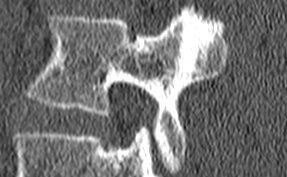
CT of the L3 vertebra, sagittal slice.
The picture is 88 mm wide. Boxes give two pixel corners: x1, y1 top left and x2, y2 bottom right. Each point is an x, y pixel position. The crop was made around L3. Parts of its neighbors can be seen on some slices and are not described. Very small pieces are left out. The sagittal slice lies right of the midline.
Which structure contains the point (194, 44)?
The right superior articular process of L3.
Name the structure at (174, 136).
The right inferior articular process of L3.
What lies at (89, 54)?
The vertebral body of L3.
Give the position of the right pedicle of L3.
Box x1=125 y1=35 x2=151 y2=90.